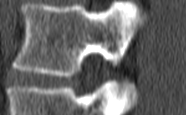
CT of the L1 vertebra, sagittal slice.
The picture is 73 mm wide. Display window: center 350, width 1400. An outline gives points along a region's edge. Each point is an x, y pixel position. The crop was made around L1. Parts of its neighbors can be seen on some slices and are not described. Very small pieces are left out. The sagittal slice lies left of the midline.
Position of the vertebral body of L1: outline (26, 2) (56, 7) (82, 4) (89, 12) (82, 31) (85, 57) (75, 76) (43, 76) (12, 68) (24, 40) (20, 6).
The left pedicle of L1 is at outline (89, 12) (98, 12) (99, 14) (98, 25) (101, 48) (99, 53) (84, 56) (82, 30).
Left superior articular process of L1: outline (117, 0) (129, 2) (133, 13) (135, 13) (138, 8) (148, 17) (143, 26) (138, 27) (134, 35) (128, 32) (119, 30) (110, 32) (105, 29) (105, 12).
Left lamina and pars region of L1: outline (98, 12) (105, 12) (105, 28) (107, 30) (110, 32) (111, 30) (119, 30) (133, 35) (124, 58) (117, 65) (106, 61) (99, 54) (101, 38) (98, 26).
The slice cuts L1 through the vertebral body, the left pedicle, the left superior articular process and the left lamina and pars region.